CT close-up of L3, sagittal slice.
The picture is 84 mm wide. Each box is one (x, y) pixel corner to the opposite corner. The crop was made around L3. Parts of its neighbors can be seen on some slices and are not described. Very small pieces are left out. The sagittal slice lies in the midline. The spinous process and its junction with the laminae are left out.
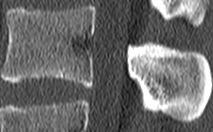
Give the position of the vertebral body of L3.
Box (0, 4) to (97, 88).
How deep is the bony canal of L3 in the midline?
The bony canal measures about 14 mm from front to back in the midline.